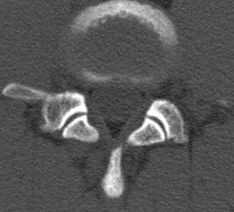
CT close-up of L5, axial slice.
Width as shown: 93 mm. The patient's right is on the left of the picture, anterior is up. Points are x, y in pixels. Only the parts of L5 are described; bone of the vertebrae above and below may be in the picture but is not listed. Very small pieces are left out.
Parts of L5 on this slice: the vertebral body, the right transverse process and both superior articular processes.
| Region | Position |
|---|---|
| vertebral body of L5 | (102, 78) |
| right transverse process of L5 | (17, 91) |
| right superior articular process of L5 | (66, 104) |
| left superior articular process of L5 | (165, 111) |